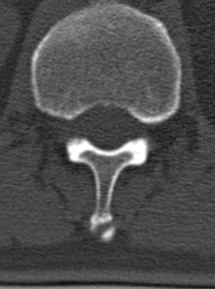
CT close-up of L1, axial slice.
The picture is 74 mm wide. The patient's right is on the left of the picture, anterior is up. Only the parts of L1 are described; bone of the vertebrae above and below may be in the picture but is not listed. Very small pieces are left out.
Parts of L1 on this slice: the vertebral body, both laminae and the spinous process.